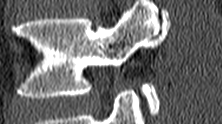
CT of the L4 vertebra, sagittal slice.
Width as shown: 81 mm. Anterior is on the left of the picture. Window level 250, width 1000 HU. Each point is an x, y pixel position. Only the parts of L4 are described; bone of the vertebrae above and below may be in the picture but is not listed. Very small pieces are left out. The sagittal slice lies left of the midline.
- Of L4, the slice shows the vertebral body, the left pedicle, the left superior articular process, the left lamina and pars region and the left inferior articular process.
Vertebral body of L4: (62, 45).
The left pedicle of L4 is at (99, 49).
Left superior articular process of L4: (141, 21).
Position of the left lamina and pars region of L4: (121, 46).
The left inferior articular process of L4 is at (151, 97).